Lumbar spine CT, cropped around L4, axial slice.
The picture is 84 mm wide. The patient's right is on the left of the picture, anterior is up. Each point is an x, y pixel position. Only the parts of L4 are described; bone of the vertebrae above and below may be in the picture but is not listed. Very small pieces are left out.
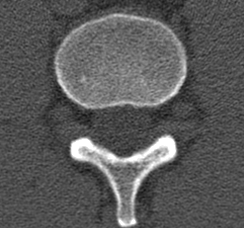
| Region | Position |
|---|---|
| vertebral body of L4 | (117, 60) |
| right lamina of L4 | (83, 149) |
| left lamina of L4 | (163, 150) |
| spinous process of L4 | (125, 191) |
The slice cuts L4 through the vertebral body, both laminae and the spinous process.